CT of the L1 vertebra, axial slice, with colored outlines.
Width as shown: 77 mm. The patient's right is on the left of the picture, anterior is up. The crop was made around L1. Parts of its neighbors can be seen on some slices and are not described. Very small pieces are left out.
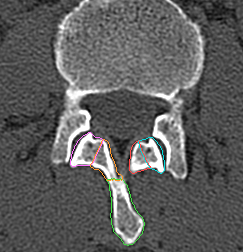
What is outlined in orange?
The right lamina of L1.
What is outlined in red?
The left lamina of L1.
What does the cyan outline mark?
The left inferior articular process of L1.
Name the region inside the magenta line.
The right inferior articular process of L1.
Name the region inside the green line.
The spinous process of L1.